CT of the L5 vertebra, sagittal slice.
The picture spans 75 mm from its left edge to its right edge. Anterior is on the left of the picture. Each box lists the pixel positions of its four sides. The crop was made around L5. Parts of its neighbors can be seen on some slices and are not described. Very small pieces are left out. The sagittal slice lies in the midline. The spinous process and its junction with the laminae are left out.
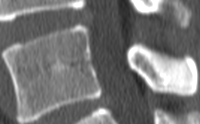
Findings: Parts of L5 on this slice: the vertebral body. The bony canal measures about 12 mm from front to back in the midline.
Vertebral body of L5: box left=0, top=23, right=104, bottom=123.